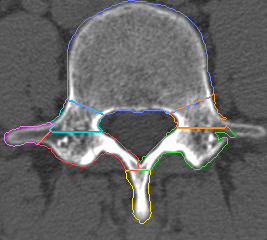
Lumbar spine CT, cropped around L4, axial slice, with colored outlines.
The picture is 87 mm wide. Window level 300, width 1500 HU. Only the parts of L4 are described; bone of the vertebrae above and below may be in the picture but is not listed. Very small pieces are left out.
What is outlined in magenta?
The right transverse process of L4.
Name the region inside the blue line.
The vertebral body of L4.
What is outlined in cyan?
The right pedicle of L4.
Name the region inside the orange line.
The left pedicle of L4.
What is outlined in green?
The left lamina and pars region of L4.
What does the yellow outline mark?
The spinous process of L4.
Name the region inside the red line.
The right lamina and pars region of L4.